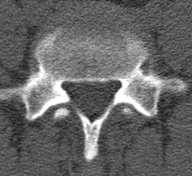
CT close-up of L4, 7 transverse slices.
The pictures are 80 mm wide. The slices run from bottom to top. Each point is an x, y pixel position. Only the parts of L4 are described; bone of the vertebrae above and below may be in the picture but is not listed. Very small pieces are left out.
Image 1, axial, parts of L4: right inferior articular process of L4 at (60, 113).
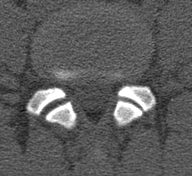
Image 2, axial, parts of L4: right lamina of L4 at (71, 119); left lamina of L4 at (119, 118); right inferior articular process of L4 at (58, 115); left inferior articular process of L4 at (130, 111).
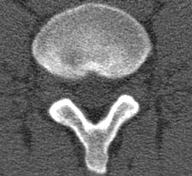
Image 3, axial, parts of L4: vertebral body of L4 at (94, 38); right lamina of L4 at (64, 111); left lamina of L4 at (125, 107); spinous process of L4 at (96, 158).
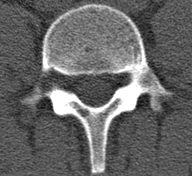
Image 4, axial, parts of L4: vertebral body of L4 at (93, 39); right pedicle of L4 at (40, 87); left pedicle of L4 at (144, 77); left transverse process of L4 at (162, 92); right lamina and pars region of L4 at (65, 103); left lamina and pars region of L4 at (125, 99); spinous process of L4 at (97, 140).
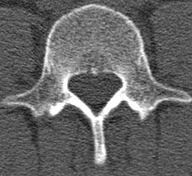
Image 5, axial, parts of L4: vertebral body of L4 at (94, 39); right pedicle of L4 at (48, 81); left pedicle of L4 at (140, 78); right transverse process of L4 at (26, 98); left transverse process of L4 at (161, 92); right lamina and pars region of L4 at (51, 103); left lamina and pars region of L4 at (140, 100); spinous process of L4 at (98, 136).
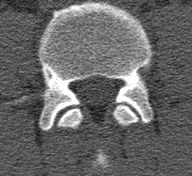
Image 6, axial, parts of L4: vertebral body of L4 at (94, 38); right pedicle of L4 at (53, 83); left pedicle of L4 at (135, 79); right transverse process of L4 at (22, 99); right superior articular process of L4 at (54, 104); left superior articular process of L4 at (137, 98).
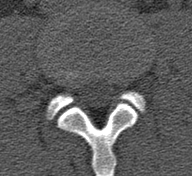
Image 7, axial, parts of L4: right superior articular process of L4 at (56, 104); left superior articular process of L4 at (136, 99).
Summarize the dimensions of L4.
Summary: Widths on image 5: right pedicle about 12 mm, left pedicle about 13 mm. On image 5 the pedicles lie about 21 mm apart. Midline anteroposterior diameter of the bony canal: about 13 mm. The body is about 44 mm wide and 30 mm deep at mid-height.